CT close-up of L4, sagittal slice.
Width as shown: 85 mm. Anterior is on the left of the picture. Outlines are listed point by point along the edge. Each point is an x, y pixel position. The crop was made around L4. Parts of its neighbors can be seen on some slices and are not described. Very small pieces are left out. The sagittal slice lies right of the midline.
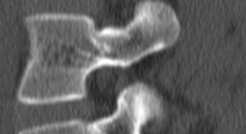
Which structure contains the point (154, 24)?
The right superior articular process of L4.
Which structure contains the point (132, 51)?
The right lamina and pars region of L4.
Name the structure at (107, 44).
The right pedicle of L4.
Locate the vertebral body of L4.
Outline (44, 11) (84, 13) (96, 23) (91, 50) (94, 70) (82, 101) (38, 106) (16, 102) (29, 54) (23, 19).
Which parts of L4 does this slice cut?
The vertebral body, the right pedicle, the right superior articular process and the right lamina and pars region.